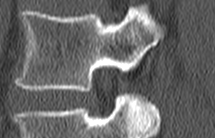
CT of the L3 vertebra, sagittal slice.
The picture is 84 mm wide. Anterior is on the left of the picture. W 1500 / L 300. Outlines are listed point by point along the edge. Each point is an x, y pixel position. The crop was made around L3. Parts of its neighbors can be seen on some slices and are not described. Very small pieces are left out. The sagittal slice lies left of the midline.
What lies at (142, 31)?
The left superior articular process of L3.
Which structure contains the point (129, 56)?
The left lamina and pars region of L3.
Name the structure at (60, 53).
The vertebral body of L3.
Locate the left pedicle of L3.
Outline 110,23 120,26 119,68 98,68 97,53 102,27.
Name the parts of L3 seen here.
The vertebral body, the left pedicle, the left superior articular process and the left lamina and pars region.